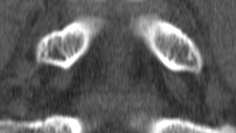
CT close-up of L4, coronal slice.
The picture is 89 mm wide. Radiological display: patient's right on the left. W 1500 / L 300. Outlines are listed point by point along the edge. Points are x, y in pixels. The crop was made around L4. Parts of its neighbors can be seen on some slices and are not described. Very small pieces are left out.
The slice cuts L4 through the vertebral body and both pedicles. Widths on this slice: right pedicle about 17 mm, left pedicle about 15 mm.
{"vertebral body of L4": "outline (79, 15) (95, 16) (104, 19) (106, 25) (100, 25) (97, 32) (98, 35) (93, 36) (91, 33) (88, 33) (88, 29) (91, 27) (88, 23) (73, 22); outline (148, 15) (161, 16) (167, 22) (152, 24) (149, 27) (151, 31) (144, 34) (127, 29) (132, 20)", "right pedicle of L4": "outline (72, 22) (91, 25) (88, 32) (94, 36) (86, 53) (70, 71) (39, 65) (35, 56) (37, 40)", "left pedicle of L4": "outline (167, 22) (180, 28) (197, 44) (205, 59) (203, 73) (171, 73) (160, 65) (142, 34) (151, 30) (151, 24)"}